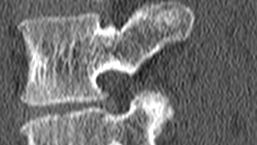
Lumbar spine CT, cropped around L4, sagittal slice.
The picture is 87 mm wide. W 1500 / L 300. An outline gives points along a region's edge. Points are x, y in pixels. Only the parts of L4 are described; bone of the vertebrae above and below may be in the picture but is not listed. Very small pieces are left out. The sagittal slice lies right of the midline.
Of L4, the slice shows the vertebral body, the right pedicle, the right superior articular process and the right lamina and pars region.
The vertebral body of L4 is at outline 78,14 99,14 106,26 101,47 106,72 99,83 109,99 27,106 20,101 27,62 17,23 33,17.
The right pedicle of L4 is at outline 111,23 117,26 124,25 123,73 117,70 106,71 104,66 102,39 104,29.
Position of the right superior articular process of L4: outline 146,0 189,4 195,11 192,35 160,51 145,46 128,19.
Right lamina and pars region of L4: outline 127,20 146,46 159,50 138,74 131,76 124,72 124,25.